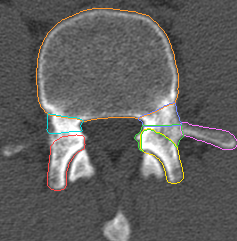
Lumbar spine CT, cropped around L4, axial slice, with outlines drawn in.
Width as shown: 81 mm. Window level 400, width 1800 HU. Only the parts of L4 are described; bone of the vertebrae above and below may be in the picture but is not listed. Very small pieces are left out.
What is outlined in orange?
The vertebral body of L4.
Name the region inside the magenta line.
The left transverse process of L4.
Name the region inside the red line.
The right superior articular process of L4.
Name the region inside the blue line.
The left pedicle of L4.
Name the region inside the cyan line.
The right pedicle of L4.
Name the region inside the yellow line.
The left superior articular process of L4.
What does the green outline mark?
The left lamina and pars region of L4.